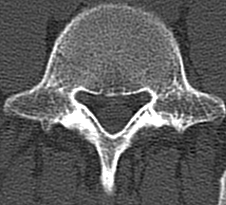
Lumbar spine CT, cropped around L5, three planes.
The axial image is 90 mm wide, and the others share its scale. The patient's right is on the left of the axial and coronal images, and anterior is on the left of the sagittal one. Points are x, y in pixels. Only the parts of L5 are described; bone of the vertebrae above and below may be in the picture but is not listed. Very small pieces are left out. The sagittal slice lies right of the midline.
Image 1, axial, parts of L5: vertebral body of L5 at (108, 49); right pedicle of L5 at (51, 90); left pedicle of L5 at (178, 91); right transverse process of L5 at (26, 104); left transverse process of L5 at (206, 107); right lamina and pars region of L5 at (76, 116); left lamina and pars region of L5 at (176, 115); spinous process of L5 at (108, 160).
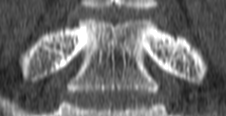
Image 2, coronal, parts of L5: vertebral body of L5 at (114, 50); right pedicle of L5 at (59, 47); left pedicle of L5 at (172, 53); right transverse process of L5 at (29, 63); left transverse process of L5 at (198, 69).
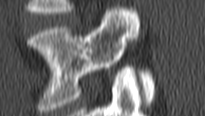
Image 3, sagittal, parts of L5: vertebral body of L5 at (58, 45); right pedicle of L5 at (91, 47); right superior articular process of L5 at (121, 25); right lamina and pars region of L5 at (112, 54); right inferior articular process of L5 at (146, 77).
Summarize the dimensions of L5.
The bony canal measures about 14 mm from front to back in the midline.